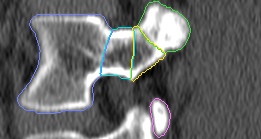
CT close-up of L4, sagittal slice, with regions outlined in color.
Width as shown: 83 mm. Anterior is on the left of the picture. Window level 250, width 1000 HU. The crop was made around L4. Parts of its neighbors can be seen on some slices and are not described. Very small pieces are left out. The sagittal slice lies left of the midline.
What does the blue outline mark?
The vertebral body of L4.
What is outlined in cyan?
The left pedicle of L4.
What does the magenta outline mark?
The left inferior articular process of L4.
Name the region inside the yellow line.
The left lamina and pars region of L4.
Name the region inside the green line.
The left superior articular process of L4.